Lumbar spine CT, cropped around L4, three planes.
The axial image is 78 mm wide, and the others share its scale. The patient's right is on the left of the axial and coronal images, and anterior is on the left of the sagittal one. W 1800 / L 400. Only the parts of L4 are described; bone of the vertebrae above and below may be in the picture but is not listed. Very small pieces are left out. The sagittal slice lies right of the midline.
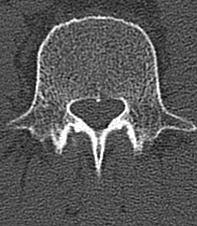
Image 1, axial, parts of L4: the vertebral body, both pedicles, both transverse processes, both superior articular processes, both laminae with the pars regions and the spinous process.
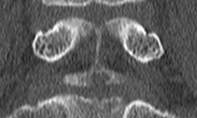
Image 2, coronal, parts of L4: the vertebral body and both pedicles.
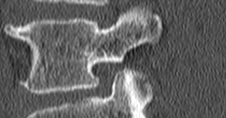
Image 3, sagittal, parts of L4: the vertebral body, the right pedicle, the right superior articular process and the right lamina and pars region.
Widths on image 1: right pedicle about 16 mm, left pedicle about 15 mm. The interpedicular distance on image 1 is about 21 mm. Midline anteroposterior diameter of the bony canal: about 11 mm.